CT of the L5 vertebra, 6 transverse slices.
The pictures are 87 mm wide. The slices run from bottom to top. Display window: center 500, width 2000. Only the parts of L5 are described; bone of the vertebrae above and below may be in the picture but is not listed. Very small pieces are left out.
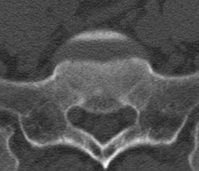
Image 1, axial, parts of L5: the vertebral body.
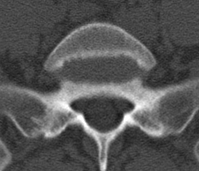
Image 2, axial, parts of L5: the vertebral body.
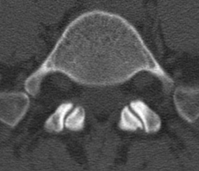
Image 3, axial, parts of L5: the vertebral body, both pedicles, the left lamina and pars region and both inferior articular processes.
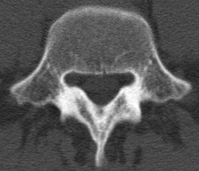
Image 4, axial, parts of L5: the vertebral body, both pedicles, both transverse processes, both laminae with the pars regions and the spinous process.
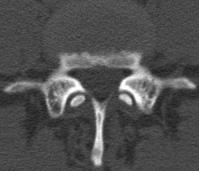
Image 5, axial, parts of L5: the vertebral body, both pedicles, both transverse processes, both superior articular processes, both laminae with the pars regions and the spinous process.
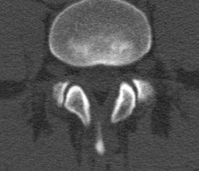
Image 6, axial, parts of L5: both superior articular processes.
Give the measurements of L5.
- Midline anteroposterior diameter of the bony canal: about 11 mm.
- The body is about 49 mm wide and 30 mm deep at mid-height.